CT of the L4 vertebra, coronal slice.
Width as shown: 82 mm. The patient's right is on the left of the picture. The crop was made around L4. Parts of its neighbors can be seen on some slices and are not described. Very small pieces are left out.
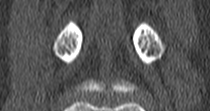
- Of L4, the slice shows the vertebral body and both pedicles.
- Widths on this slice: right pedicle about 11 mm, left pedicle about 11 mm.
- On this slice the pedicles lie about 21 mm apart.